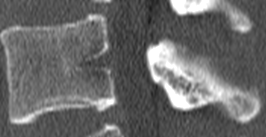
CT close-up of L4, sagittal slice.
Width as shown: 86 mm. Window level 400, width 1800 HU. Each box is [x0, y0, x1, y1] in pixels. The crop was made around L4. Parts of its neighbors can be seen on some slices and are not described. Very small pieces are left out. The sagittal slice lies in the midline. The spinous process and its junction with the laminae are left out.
- Of L4, the slice shows the vertebral body.
- Midline anteroposterior diameter of the bony canal: about 12 mm.
Vertebral body of L4: box [0, 14, 119, 126].